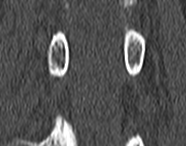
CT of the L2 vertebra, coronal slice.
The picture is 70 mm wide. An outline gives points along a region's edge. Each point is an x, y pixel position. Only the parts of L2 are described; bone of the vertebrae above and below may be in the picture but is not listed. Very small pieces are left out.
Parts of L2 on this slice: both pedicles. On this slice the right pedicle is about 9 mm wide and the left pedicle about 8 mm.
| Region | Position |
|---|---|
| right pedicle of L2 | outline (56, 31) (64, 31) (67, 35) (70, 50) (69, 69) (62, 77) (51, 76) (46, 62) (47, 48) |
| left pedicle of L2 | outline (132, 28) (146, 38) (145, 61) (137, 77) (128, 74) (124, 62) (124, 42) |